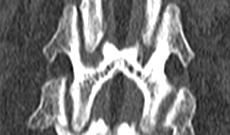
CT of the L4 vertebra, coronal slice.
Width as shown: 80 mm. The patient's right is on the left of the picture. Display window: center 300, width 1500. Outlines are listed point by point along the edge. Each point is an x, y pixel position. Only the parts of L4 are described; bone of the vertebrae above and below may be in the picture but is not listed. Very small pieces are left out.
Findings: The slice cuts L4 through both superior articular processes, both laminae with the pars regions and both inferior articular processes.
Position of the right superior articular process of L4: outline (72, 2) (78, 8) (77, 26) (84, 44) (82, 46) (49, 46) (51, 37) (56, 35) (55, 27) (60, 24) (60, 15) (64, 4).
Left superior articular process of L4: outline (168, 4) (180, 6) (180, 17) (189, 48) (153, 45) (153, 34) (161, 24) (160, 18).
Position of the right lamina and pars region of L4: outline (106, 42) (117, 45) (117, 73) (115, 78) (108, 80) (101, 87) (93, 101) (91, 94) (82, 93) (86, 84) (81, 78) (73, 78) (71, 61) (63, 52) (60, 51) (54, 62) (49, 62) (42, 53) (47, 45) (80, 46) (80, 60) (92, 68) (97, 65) (101, 57) (100, 44).
The left lamina and pars region of L4 is at outline (138, 43) (142, 44) (140, 51) (144, 52) (140, 59) (145, 62) (151, 56) (155, 46) (190, 48) (196, 53) (190, 64) (181, 64) (177, 55) (172, 55) (165, 65) (168, 82) (154, 83) (153, 85) (157, 88) (153, 93) (143, 95) (129, 78) (117, 72) (117, 45).
The right inferior articular process of L4 is at outline (73, 78) (82, 78) (86, 83) (82, 92) (93, 95) (90, 98) (93, 101) (93, 107) (89, 109) (92, 110) (91, 117) (85, 128) (79, 133) (75, 133) (71, 127) (73, 102) (68, 90) (72, 85).
Left inferior articular process of L4: outline (168, 82) (174, 85) (174, 89) (160, 109) (155, 131) (152, 134) (143, 134) (139, 126) (144, 94) (152, 93) (157, 88) (153, 83).